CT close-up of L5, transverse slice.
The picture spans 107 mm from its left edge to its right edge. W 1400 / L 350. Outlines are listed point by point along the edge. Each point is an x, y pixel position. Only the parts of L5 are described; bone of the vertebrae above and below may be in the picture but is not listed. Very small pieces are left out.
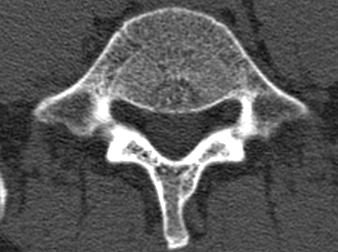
- Parts of L5 on this slice: the vertebral body, both pedicles, both transverse processes, both laminae with the pars regions and the spinous process.
Position of the vertebral body of L5: outline 166,5 223,20 270,80 193,115 139,109 78,80 121,22.
Right pedicle of L5: outline 79,79 117,97 111,107 115,123 71,123 69,103 62,92.
The left pedicle of L5 is at outline 267,80 280,91 274,103 274,120 235,121 240,114 237,97.
Position of the right transverse process of L5: outline 56,93 70,102 71,132 42,129 28,115 32,103.
Position of the left transverse process of L5: outline 280,92 309,104 304,120 294,123 277,123 274,120 274,102.
The right lamina and pars region of L5 is at outline 116,121 143,132 154,146 175,157 175,186 154,186 151,174 140,166 112,163 103,155 109,143 105,137 69,134 73,123.
Position of the left lamina and pars region of L5: outline 248,120 284,123 276,138 247,140 240,166 212,166 198,186 175,186 175,157 204,134.
Position of the spinous process of L5: outline 154,186 197,186 197,194 186,205 190,240 186,248 169,249 164,244.